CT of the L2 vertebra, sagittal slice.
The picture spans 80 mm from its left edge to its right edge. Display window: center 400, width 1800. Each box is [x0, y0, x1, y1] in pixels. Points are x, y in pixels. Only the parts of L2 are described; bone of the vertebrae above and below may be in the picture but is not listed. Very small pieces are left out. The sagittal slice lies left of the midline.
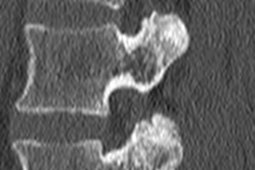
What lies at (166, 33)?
The left superior articular process of L2.
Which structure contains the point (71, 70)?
The vertebral body of L2.
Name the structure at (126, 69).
The left pedicle of L2.
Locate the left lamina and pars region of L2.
Box [137, 34, 172, 92].
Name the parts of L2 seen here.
The vertebral body, the left pedicle, the left superior articular process and the left lamina and pars region.